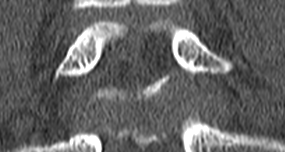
CT close-up of L4, coronal slice.
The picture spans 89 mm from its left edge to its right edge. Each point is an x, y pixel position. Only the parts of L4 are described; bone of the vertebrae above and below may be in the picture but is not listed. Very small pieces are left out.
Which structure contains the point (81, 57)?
The right pedicle of L4.
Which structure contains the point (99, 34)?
The vertebral body of L4.
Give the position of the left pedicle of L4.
(191, 54).
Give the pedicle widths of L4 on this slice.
On this slice the right pedicle is about 11 mm wide and the left pedicle about 12 mm.